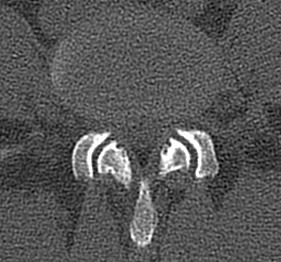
Lumbar spine CT, cropped around L4, transverse slice.
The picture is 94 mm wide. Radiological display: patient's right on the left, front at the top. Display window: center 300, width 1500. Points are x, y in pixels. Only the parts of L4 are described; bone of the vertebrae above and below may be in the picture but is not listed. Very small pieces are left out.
Position of the right lamina of L4: (120, 169).
The left lamina of L4 is at (168, 164).
The right inferior articular process of L4 is at (103, 160).
Position of the left inferior articular process of L4: (181, 153).
Position of the spinous process of L4: (144, 222).
The slice cuts L4 through both laminae, both inferior articular processes and the spinous process.